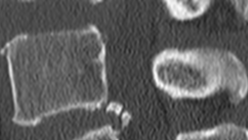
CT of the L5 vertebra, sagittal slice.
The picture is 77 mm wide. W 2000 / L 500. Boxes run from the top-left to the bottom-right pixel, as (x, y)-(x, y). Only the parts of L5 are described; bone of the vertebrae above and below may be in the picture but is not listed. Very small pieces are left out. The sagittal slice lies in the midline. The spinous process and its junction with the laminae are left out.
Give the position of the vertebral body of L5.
Box (0, 25)-(110, 126).
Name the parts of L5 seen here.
The vertebral body.
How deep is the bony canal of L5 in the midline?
Midline anteroposterior diameter of the bony canal: about 14 mm.